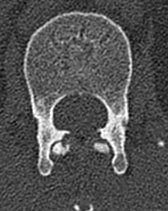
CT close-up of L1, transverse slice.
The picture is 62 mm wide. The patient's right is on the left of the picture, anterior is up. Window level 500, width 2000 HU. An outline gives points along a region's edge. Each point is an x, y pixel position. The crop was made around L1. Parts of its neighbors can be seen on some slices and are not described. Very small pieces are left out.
The vertebral body of L1 is at outline (70, 11) (106, 15) (124, 29) (133, 54) (128, 107) (77, 93) (54, 109) (32, 111) (23, 74) (26, 44) (47, 20).
Position of the right pedicle of L1: outline (33, 109) (54, 109) (54, 121) (37, 122).
Left pedicle of L1: outline (104, 104) (113, 106) (127, 105) (129, 119) (108, 118) (107, 110).
Right superior articular process of L1: outline (54, 129) (61, 131) (64, 138) (52, 147) (50, 157) (54, 166) (51, 174) (43, 177) (36, 166) (37, 145) (48, 132).
Left superior articular process of L1: outline (108, 125) (113, 126) (125, 141) (129, 167) (121, 175) (115, 173) (111, 165) (113, 151) (102, 137) (104, 128).
The right lamina and pars region of L1 is at outline (44, 121) (54, 121) (57, 129) (49, 132) (37, 145) (37, 122).
Left lamina and pars region of L1: outline (108, 118) (111, 119) (125, 118) (128, 120) (125, 125) (126, 127) (125, 141) (118, 132) (110, 125) (109, 125) (104, 129) (104, 134) (102, 136) (104, 139) (100, 138) (98, 129) (106, 124).
The slice cuts L1 through the vertebral body, both pedicles, both superior articular processes and both laminae with the pars regions.